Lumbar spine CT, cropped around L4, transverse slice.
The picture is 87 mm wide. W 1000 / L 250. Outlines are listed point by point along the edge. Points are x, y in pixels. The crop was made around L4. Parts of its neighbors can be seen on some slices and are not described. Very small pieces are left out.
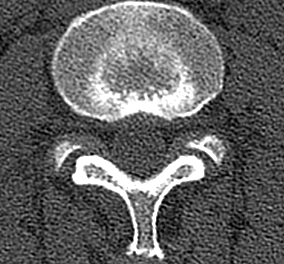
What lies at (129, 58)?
The vertebral body of L4.
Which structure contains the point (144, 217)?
The spinous process of L4.
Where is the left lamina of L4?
Outline 186,154 203,179 176,187 161,205 142,203 141,179 152,177 170,161.
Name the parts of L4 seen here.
The vertebral body, both laminae, the left inferior articular process and the spinous process.